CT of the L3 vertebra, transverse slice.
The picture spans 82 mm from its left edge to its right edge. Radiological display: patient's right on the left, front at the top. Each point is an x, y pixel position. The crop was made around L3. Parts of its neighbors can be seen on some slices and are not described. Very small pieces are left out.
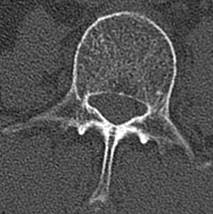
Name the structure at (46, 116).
The right transverse process of L3.
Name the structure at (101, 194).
The spinous process of L3.
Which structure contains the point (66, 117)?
The right lamina and pars region of L3.
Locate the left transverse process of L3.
(180, 141); (204, 164).
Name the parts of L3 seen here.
The vertebral body, both pedicles, both transverse processes, both laminae with the pars regions and the spinous process.
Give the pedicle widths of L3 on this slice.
On this slice the right pedicle is about 9 mm wide and the left pedicle about 9 mm.